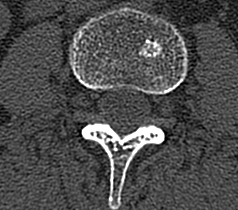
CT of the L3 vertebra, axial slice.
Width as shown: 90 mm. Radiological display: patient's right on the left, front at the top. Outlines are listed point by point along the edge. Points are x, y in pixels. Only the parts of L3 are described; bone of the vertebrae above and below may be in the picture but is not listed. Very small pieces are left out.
Of L3, the slice shows the vertebral body, both laminae and the spinous process.
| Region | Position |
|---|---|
| vertebral body of L3 | outline 124,5 166,18 184,36 189,76 172,94 94,92 72,75 66,60 75,31 89,18 |
| right lamina of L3 | outline 93,123 108,123 122,136 120,151 103,149 81,136 82,128 |
| left lamina of L3 | outline 148,125 155,125 164,131 163,143 150,144 138,152 120,151 122,136 |
| spinous process of L3 | outline 104,149 137,152 127,172 122,205 117,209 111,209 107,203 109,167 |